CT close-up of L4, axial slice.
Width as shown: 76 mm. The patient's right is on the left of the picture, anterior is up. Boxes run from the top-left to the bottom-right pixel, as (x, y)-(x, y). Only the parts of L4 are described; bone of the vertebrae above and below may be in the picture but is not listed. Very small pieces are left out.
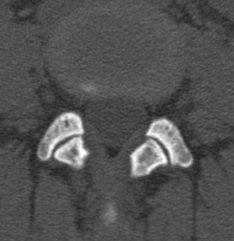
- Parts of L4 on this slice: the left lamina and both inferior articular processes.
The left lamina of L4 is at box (130, 145)-(152, 179).
Right inferior articular process of L4: box (53, 137)-(86, 168).
Left inferior articular process of L4: box (140, 139)-(168, 172).